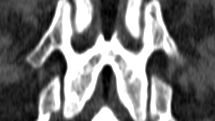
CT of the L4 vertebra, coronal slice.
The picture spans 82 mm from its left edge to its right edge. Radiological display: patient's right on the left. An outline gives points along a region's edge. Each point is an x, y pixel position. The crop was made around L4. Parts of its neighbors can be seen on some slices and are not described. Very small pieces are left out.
Of L4, the slice shows both superior articular processes, both laminae with the pars regions and both inferior articular processes.
Position of the right superior articular process of L4: outline 57,0 68,0 72,6 74,34 64,42 52,41 48,33.
Position of the left superior articular process of L4: outline 150,0 160,1 169,34 161,43 142,39 144,7.
The right lamina and pars region of L4 is at outline 48,30 50,37 55,42 72,39 75,51 79,53 94,44 100,31 105,36 106,65 99,76 93,96 84,104 78,85 65,76 66,62 59,51 54,52 40,67 30,67 28,65 27,55.
Left lamina and pars region of L4: outline 114,31 118,32 123,45 133,52 139,50 142,39 160,43 169,34 174,40 182,60 180,64 176,64 163,51 155,51 147,63 147,78 135,87 127,108 123,107 118,99 111,67 106,65 106,40 108,41 111,38.
Right inferior articular process of L4: outline 65,76 78,84 85,105 81,113 71,120 66,120 62,114 64,99 63,80.
The left inferior articular process of L4 is at outline 145,78 149,80 147,119 146,120 134,120 130,117 127,106 135,86.